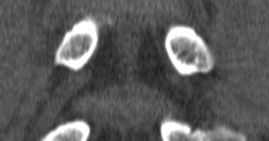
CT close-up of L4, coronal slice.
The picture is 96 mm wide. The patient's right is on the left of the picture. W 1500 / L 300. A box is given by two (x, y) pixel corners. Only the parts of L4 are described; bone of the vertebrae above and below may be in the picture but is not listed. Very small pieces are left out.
Right pedicle of L4: box (54, 18)-(99, 72).
Position of the left pedicle of L4: box (164, 25)-(214, 75).
Of L4, the slice shows both pedicles. The interpedicular distance on this slice is about 25 mm.